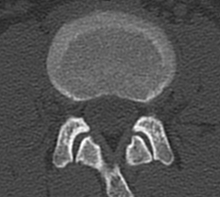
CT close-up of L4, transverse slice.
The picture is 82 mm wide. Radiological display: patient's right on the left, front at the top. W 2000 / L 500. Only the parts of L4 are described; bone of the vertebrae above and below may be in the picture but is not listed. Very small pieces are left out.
- Parts of L4 on this slice: the vertebral body and both superior articular processes.